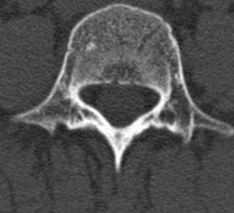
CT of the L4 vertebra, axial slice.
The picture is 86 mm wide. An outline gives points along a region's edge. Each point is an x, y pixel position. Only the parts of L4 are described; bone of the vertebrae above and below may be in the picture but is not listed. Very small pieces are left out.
- Parts of L4 on this slice: the vertebral body, both pedicles, both transverse processes, both laminae with the pars regions and the spinous process.
- Widths on this slice: right pedicle about 10 mm, left pedicle about 11 mm.
- On this slice the pedicles lie about 28 mm apart.
The vertebral body of L4 is at outline (115, 2) (152, 10) (171, 24) (185, 75) (151, 89) (86, 86) (58, 73) (75, 23).
Right pedicle of L4: outline (58, 73) (72, 81) (86, 85) (81, 91) (80, 95) (87, 105) (45, 106) (42, 103) (48, 95).
Position of the left pedicle of L4: outline (181, 75) (186, 79) (188, 90) (196, 105) (195, 111) (152, 110) (159, 100) (159, 95) (151, 88).
Position of the right transverse process of L4: outline (42, 102) (45, 104) (45, 115) (40, 125) (13, 120) (15, 115).
The left transverse process of L4 is at outline (196, 106) (213, 118) (231, 124) (233, 127) (233, 136) (226, 137) (215, 131) (200, 127) (196, 120).
Right lamina and pars region of L4: outline (88, 104) (94, 106) (112, 124) (119, 127) (118, 152) (114, 154) (107, 141) (96, 130) (70, 131) (64, 125) (59, 125) (51, 135) (40, 126) (44, 119) (45, 106).
Left lamina and pars region of L4: outline (150, 110) (193, 110) (201, 128) (194, 131) (191, 142) (185, 145) (179, 135) (153, 127) (139, 135) (124, 153) (118, 154) (119, 127) (126, 126) (138, 115).
Position of the spinous process of L4: outline (116, 152) (119, 154) (123, 153) (121, 171) (117, 173) (114, 166) (114, 154).